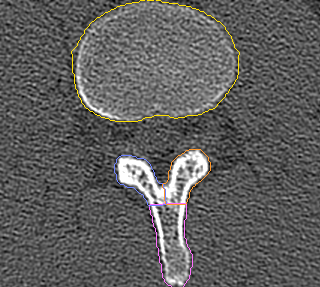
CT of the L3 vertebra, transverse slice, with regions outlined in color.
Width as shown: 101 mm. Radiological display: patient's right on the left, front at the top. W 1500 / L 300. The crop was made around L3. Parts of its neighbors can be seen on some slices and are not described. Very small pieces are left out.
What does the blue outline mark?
The right lamina of L3.
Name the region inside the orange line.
The left lamina of L3.
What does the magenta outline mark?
The spinous process of L3.
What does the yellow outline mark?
The vertebral body of L3.